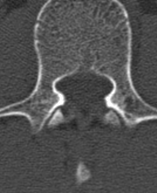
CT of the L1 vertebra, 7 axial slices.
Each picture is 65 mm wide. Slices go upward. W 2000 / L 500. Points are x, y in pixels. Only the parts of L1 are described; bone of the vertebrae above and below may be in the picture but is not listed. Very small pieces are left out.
Image 1, axial, parts of L1: right inferior articular process of L1 at (53, 121); left inferior articular process of L1 at (114, 120); spinous process of L1 at (82, 174).
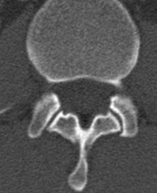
Image 2, axial, parts of L1: right lamina of L1 at (72, 130); left lamina of L1 at (97, 128); right inferior articular process of L1 at (60, 119); left inferior articular process of L1 at (112, 124); spinous process of L1 at (78, 179).
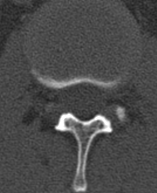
Image 3, axial, parts of L1: vertebral body of L1 at (49, 82); right lamina of L1 at (67, 122); left lamina of L1 at (100, 123); spinous process of L1 at (80, 183).
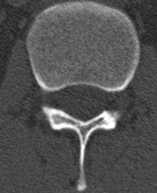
Image 4, axial, parts of L1: vertebral body of L1 at (71, 43); right lamina of L1 at (58, 119); left lamina of L1 at (106, 120); spinous process of L1 at (81, 186).
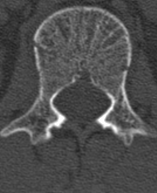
Image 5, axial, parts of L1: vertebral body of L1 at (81, 44); right pedicle of L1 at (45, 99); left pedicle of L1 at (120, 99); right transverse process of L1 at (18, 124); left transverse process of L1 at (141, 126); right superior articular process of L1 at (40, 138); left superior articular process of L1 at (126, 135); right lamina and pars region of L1 at (38, 121); left lamina and pars region of L1 at (117, 118).
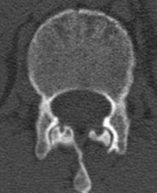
Image 6, axial, parts of L1: vertebral body of L1 at (84, 49); right pedicle of L1 at (46, 101); left pedicle of L1 at (116, 102); right superior articular process of L1 at (50, 122); left superior articular process of L1 at (117, 124); right lamina and pars region of L1 at (43, 111); left lamina and pars region of L1 at (121, 112).
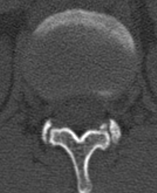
Image 7, axial, parts of L1: vertebral body of L1 at (111, 29); right superior articular process of L1 at (48, 124); left superior articular process of L1 at (113, 126).
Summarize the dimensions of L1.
- On image 5 the right pedicle is about 8 mm wide and the left pedicle about 8 mm.
- The interpedicular distance on image 5 is about 23 mm.
- Midline anteroposterior diameter of the bony canal: about 16 mm.
- The vertebral body measures about 42 mm across at its waist and 32 mm from front to back.